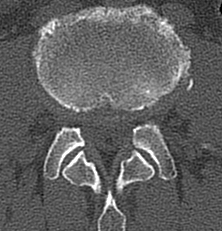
Lumbar spine CT, cropped around L4, transverse slice.
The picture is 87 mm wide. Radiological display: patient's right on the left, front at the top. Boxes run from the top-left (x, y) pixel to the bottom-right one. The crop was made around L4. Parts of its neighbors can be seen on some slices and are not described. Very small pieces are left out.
Of L4, the slice shows the vertebral body and both superior articular processes.
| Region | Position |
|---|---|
| vertebral body of L4 | box (33, 5) to (190, 112) |
| right superior articular process of L4 | box (42, 125) to (85, 180) |
| left superior articular process of L4 | box (132, 121) to (177, 180) |